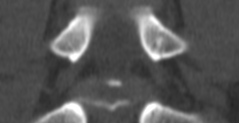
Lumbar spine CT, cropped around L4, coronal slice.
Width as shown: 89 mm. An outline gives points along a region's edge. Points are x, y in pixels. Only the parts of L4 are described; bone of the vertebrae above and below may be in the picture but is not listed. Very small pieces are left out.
- The slice cuts L4 through the vertebral body, both pedicles and the left transverse process.
- Widths on this slice: right pedicle about 13 mm, left pedicle about 14 mm.
The vertebral body of L4 appears in 3 pieces: outline (84, 5) (100, 8) (94, 36) (88, 34) (90, 28) (82, 27) (81, 23) (72, 17) (75, 10); outline (103, 78) (117, 78) (123, 82) (121, 86) (108, 86); outline (139, 5) (152, 8) (156, 16) (148, 17) (153, 21) (142, 25) (147, 28) (144, 29) (146, 32) (141, 34) (137, 33) (136, 21) (130, 13) (130, 8).
Right pedicle of L4: outline (71, 17) (77, 18) (83, 27) (91, 28) (89, 33) (93, 35) (86, 54) (75, 64) (56, 56) (50, 46).
The left pedicle of L4 is at outline (148, 16) (157, 16) (177, 34) (182, 56) (164, 62) (153, 62) (147, 57) (137, 33) (146, 31) (144, 28) (147, 27) (142, 24) (153, 20).
Left transverse process of L4: outline (177, 34) (188, 40) (188, 50) (182, 56).